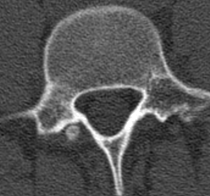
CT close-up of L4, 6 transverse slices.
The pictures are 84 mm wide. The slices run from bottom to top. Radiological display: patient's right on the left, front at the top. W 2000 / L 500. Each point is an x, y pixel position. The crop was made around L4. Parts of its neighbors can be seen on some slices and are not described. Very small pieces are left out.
Image 1, axial, parts of L4: right inferior articular process of L4 at (72, 132).
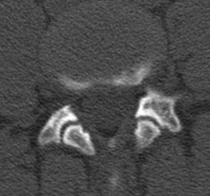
Image 2, axial, parts of L4: right lamina of L4 at (86, 147); left lamina of L4 at (138, 143); right inferior articular process of L4 at (72, 135); left inferior articular process of L4 at (146, 130); spinous process of L4 at (115, 182).
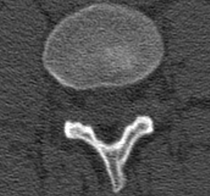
Image 3, axial, parts of L4: vertebral body of L4 at (106, 44); right lamina of L4 at (72, 130); left lamina of L4 at (142, 124); spinous process of L4 at (113, 167).
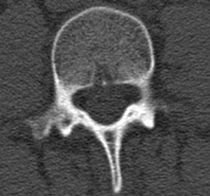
Image 4, axial, parts of L4: vertebral body of L4 at (98, 45); right pedicle of L4 at (63, 98); left pedicle of L4 at (144, 85); right transverse process of L4 at (36, 123); right lamina and pars region of L4 at (65, 121); left lamina and pars region of L4 at (144, 114); spinous process of L4 at (113, 153).
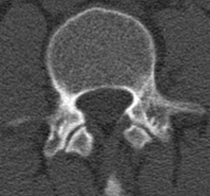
Image 5, axial, parts of L4: vertebral body of L4 at (97, 48); right pedicle of L4 at (66, 100); left pedicle of L4 at (148, 91); right transverse process of L4 at (45, 118); left transverse process of L4 at (174, 107); right superior articular process of L4 at (56, 140); left superior articular process of L4 at (137, 114); right lamina and pars region of L4 at (55, 117); left lamina and pars region of L4 at (159, 108).
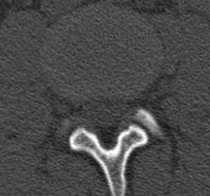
Image 6, axial, parts of L4: right superior articular process of L4 at (62, 126); left superior articular process of L4 at (142, 116).
Widths on image 4: right pedicle about 9 mm, left pedicle about 5 mm. The interpedicular distance on image 4 is about 25 mm. The bony canal measures about 16 mm from front to back in the midline. The vertebral body measures about 42 mm across at its waist and 32 mm from front to back.